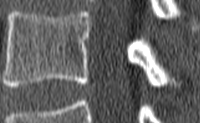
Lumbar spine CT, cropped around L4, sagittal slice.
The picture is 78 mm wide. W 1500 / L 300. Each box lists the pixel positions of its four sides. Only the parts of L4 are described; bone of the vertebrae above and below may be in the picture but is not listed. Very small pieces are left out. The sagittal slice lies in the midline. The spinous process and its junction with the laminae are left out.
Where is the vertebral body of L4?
Box left=0, top=9, right=92, bottom=89.
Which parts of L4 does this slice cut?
The vertebral body.
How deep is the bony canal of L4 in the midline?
Midline anteroposterior diameter of the bony canal: about 16 mm.